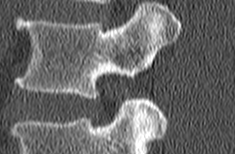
Lumbar spine CT, cropped around L2, sagittal slice.
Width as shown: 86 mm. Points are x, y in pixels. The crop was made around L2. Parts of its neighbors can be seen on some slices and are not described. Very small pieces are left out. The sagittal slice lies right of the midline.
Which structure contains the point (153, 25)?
The right superior articular process of L2.
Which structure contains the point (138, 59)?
The right lamina and pars region of L2.
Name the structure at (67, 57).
The vertebral body of L2.
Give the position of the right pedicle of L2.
(114, 63).